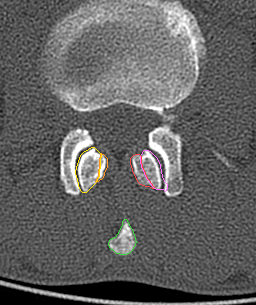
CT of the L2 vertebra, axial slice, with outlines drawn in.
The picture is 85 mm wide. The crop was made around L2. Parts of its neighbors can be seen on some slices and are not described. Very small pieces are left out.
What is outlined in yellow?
The right inferior articular process of L2.
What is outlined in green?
The spinous process of L2.
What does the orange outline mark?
The right lamina of L2.
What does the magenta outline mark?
The left inferior articular process of L2.
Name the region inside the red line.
The left lamina of L2.